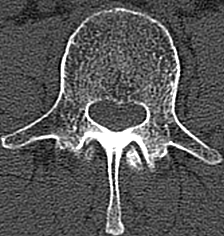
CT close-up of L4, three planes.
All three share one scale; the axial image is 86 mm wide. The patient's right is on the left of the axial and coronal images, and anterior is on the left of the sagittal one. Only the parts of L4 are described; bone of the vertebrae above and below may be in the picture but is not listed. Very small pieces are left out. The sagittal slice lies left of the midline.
Image 1, axial, parts of L4: the vertebral body, both pedicles, both transverse processes, both superior articular processes, both laminae with the pars regions and the spinous process.
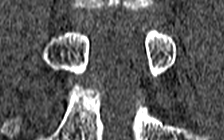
Image 2, coronal, parts of L4: both pedicles and the right transverse process.
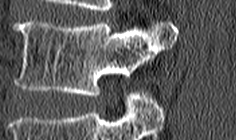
Image 3, sagittal, parts of L4: the vertebral body, the left pedicle, the left superior articular process and the left lamina and pars region.
- On image 1 the right pedicle is about 14 mm wide and the left pedicle about 12 mm.
- The interpedicular distance on image 1 is about 21 mm.
- The bony canal measures about 10 mm from front to back in the midline.